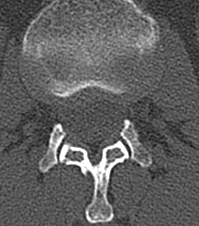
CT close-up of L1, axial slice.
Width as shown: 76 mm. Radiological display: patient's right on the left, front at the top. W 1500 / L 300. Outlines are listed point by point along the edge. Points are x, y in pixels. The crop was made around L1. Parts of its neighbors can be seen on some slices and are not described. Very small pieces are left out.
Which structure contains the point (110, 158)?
The left lamina of L1.
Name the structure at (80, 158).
The right lamina of L1.
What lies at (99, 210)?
The spinous process of L1.
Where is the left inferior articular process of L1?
Outline 117,140 122,141 129,150 129,160 124,161 112,145.
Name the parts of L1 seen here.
Both laminae, both inferior articular processes and the spinous process.